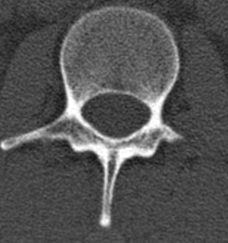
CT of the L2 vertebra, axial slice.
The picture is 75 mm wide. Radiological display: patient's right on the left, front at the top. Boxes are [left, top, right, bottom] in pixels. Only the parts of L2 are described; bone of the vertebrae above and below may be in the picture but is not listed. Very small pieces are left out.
Parts of L2 on this slice: the vertebral body, both pedicles, the right transverse process, both laminae with the pars regions and the spinous process. On this slice the right pedicle is about 7 mm wide and the left pedicle about 5 mm. The interpedicular distance on this slice is about 21 mm.
{"vertebral body of L2": "box [59, 4, 180, 107]", "right pedicle of L2": "box [53, 96, 87, 124]", "left pedicle of L2": "box [141, 105, 171, 128]", "right transverse process of L2": "box [0, 124, 47, 151]", "right lamina and pars region of L2": "box [44, 121, 114, 170]", "left lamina and pars region of L2": "box [112, 127, 180, 170]", "spinous process of L2": "box [97, 168, 120, 229]"}